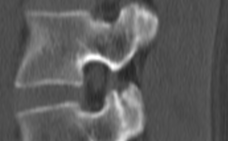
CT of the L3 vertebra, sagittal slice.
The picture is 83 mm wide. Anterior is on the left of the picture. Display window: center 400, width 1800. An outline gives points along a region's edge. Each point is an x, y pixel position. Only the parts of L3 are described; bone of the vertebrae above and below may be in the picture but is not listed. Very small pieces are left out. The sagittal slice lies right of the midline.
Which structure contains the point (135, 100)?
The right inferior articular process of L3.
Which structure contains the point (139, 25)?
The right superior articular process of L3.
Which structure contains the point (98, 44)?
The right pedicle of L3.
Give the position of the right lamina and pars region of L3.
Outline (117, 20) (125, 38) (138, 49) (125, 68) (110, 71) (107, 67) (110, 24); outline (131, 83) (135, 84) (141, 92) (140, 93) (123, 92).
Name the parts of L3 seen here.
The vertebral body, the right pedicle, the right superior articular process, the right lamina and pars region and the right inferior articular process.